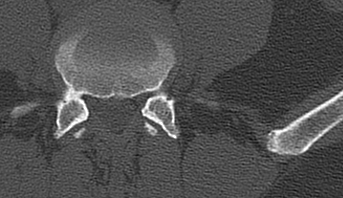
CT close-up of L4, 7 transverse slices.
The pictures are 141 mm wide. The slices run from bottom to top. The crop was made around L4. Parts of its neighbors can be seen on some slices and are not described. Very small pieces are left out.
Image 1, axial, parts of L4: the left inferior articular process.
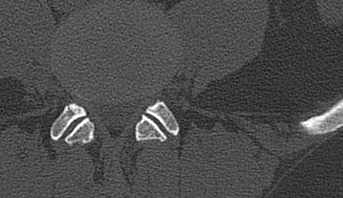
Image 2, axial, parts of L4: both laminae and both inferior articular processes.
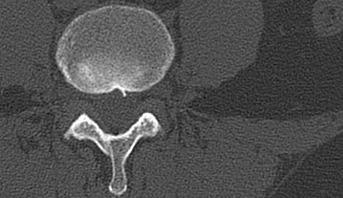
Image 3, axial, parts of L4: the vertebral body, both laminae and the spinous process.
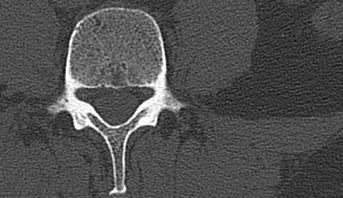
Image 4, axial, parts of L4: the vertebral body, both pedicles, both laminae with the pars regions and the spinous process.
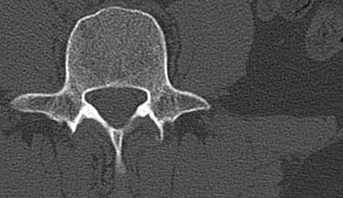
Image 5, axial, parts of L4: the vertebral body, both pedicles, both transverse processes, both laminae with the pars regions and the spinous process.
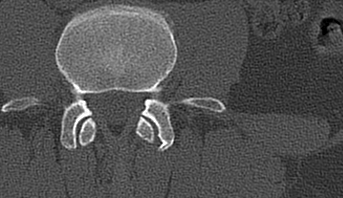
Image 6, axial, parts of L4: the vertebral body, both transverse processes and both superior articular processes.
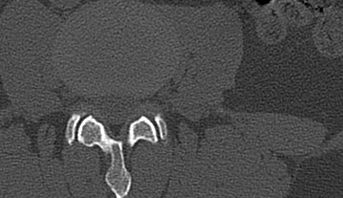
Image 7, axial, parts of L4: both superior articular processes.
- Midline anteroposterior diameter of the bony canal: about 14 mm.
- The vertebral body measures about 43 mm across at its waist and 33 mm from front to back.